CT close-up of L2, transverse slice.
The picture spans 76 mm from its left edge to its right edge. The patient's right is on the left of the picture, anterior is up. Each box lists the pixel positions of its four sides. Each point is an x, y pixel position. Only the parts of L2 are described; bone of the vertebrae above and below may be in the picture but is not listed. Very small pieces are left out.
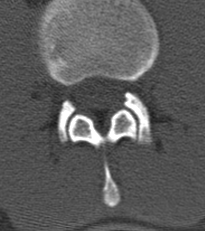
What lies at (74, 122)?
The right inferior articular process of L2.
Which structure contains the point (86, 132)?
The right lamina of L2.
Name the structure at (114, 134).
The left lamina of L2.
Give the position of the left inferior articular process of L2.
Box left=117, top=110, right=138, bottom=141.
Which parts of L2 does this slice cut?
Both laminae, both inferior articular processes and the spinous process.